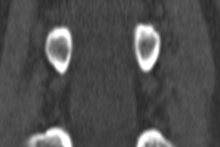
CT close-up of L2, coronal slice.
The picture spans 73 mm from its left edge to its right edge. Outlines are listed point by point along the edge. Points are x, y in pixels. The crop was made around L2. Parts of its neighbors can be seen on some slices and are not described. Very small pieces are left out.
Position of the right pedicle of L2: outline 54,26 68,26 73,35 73,58 65,74 58,74 45,55 45,38.
Left pedicle of L2: outline 137,23 150,23 161,36 160,55 151,71 141,71 135,61 133,29.
Findings: Of L2, the slice shows both pedicles. Widths on this slice: right pedicle about 9 mm, left pedicle about 9 mm.